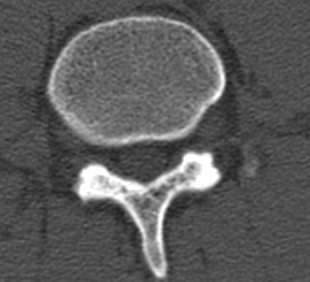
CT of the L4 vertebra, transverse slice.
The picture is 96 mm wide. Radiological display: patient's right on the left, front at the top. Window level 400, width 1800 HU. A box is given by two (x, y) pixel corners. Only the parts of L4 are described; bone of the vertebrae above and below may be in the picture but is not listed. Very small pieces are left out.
- Parts of L4 on this slice: the vertebral body, both laminae and the spinous process.
The vertebral body of L4 is at box (44, 12)-(228, 150).
Position of the right lamina of L4: box (71, 159)-(153, 215).
The left lamina of L4 is at box (151, 148)-(224, 210).
The spinous process of L4 is at box (129, 205)-(169, 281).